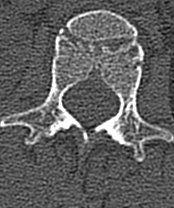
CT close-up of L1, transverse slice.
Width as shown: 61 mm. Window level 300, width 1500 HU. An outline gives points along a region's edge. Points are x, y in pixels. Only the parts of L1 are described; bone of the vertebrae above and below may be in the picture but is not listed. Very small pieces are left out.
The slice cuts L1 through the vertebral body, both pedicles, both transverse processes, the left superior articular process and both laminae with the pars regions. On this slice the right pedicle is about 6 mm wide and the left pedicle about 6 mm. On this slice the pedicles lie about 19 mm apart.
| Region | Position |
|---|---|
| vertebral body of L1 | outline (99, 9) (121, 14) (139, 31) (145, 56) (136, 95) (116, 94) (95, 80) (69, 88) (52, 82) (58, 30) (73, 16) |
| right pedicle of L1 | outline (52, 82) (62, 87) (69, 87) (63, 98) (66, 111) (31, 112) (44, 100) |
| left pedicle of L1 | outline (117, 93) (124, 96) (136, 95) (139, 115) (118, 113) (120, 101) |
| right transverse process of L1 | outline (27, 110) (32, 112) (25, 125) (6, 128) (0, 125) (4, 116) |
| left transverse process of L1 | outline (151, 124) (171, 131) (173, 141) (148, 140) |
| left superior articular process of L1 | outline (129, 143) (137, 145) (143, 150) (144, 160) (142, 162) (138, 162) (134, 158) (132, 148) (128, 146) |
| right lamina and pars region of L1 | outline (33, 111) (68, 111) (80, 122) (81, 129) (73, 125) (52, 137) (29, 139) (30, 131) (25, 125) |
| left lamina and pars region of L1 | outline (118, 113) (139, 115) (150, 125) (149, 140) (143, 151) (132, 143) (121, 145) (105, 131) (94, 130) |